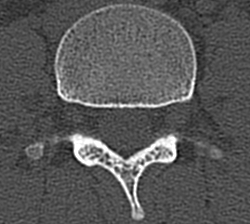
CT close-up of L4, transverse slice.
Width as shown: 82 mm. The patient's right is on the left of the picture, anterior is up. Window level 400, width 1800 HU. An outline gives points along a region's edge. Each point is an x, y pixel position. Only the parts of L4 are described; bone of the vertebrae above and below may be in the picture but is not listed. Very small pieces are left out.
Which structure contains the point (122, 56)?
The vertebral body of L4.
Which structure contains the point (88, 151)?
The right lamina of L4.
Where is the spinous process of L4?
Outline 119,180 139,180 137,193 139,203 144,208 145,218 133,220 129,216 130,208.